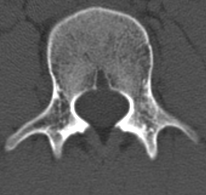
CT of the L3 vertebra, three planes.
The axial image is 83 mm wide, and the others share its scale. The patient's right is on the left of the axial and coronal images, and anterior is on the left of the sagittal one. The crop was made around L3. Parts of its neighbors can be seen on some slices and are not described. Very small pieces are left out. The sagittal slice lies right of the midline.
Image 1, axial, parts of L3: the vertebral body, both pedicles, both transverse processes, both superior articular processes and both laminae with the pars regions.
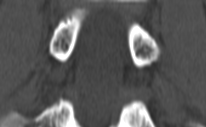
Image 2, coronal, parts of L3: the vertebral body and both pedicles.
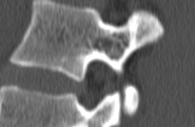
Image 3, sagittal, parts of L3: the vertebral body, the right pedicle, the right superior articular process, the right lamina and pars region and the right inferior articular process.
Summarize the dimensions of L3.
Summary: On image 1 the right pedicle is about 10 mm wide and the left pedicle about 10 mm. On image 1 the pedicles lie about 21 mm apart.